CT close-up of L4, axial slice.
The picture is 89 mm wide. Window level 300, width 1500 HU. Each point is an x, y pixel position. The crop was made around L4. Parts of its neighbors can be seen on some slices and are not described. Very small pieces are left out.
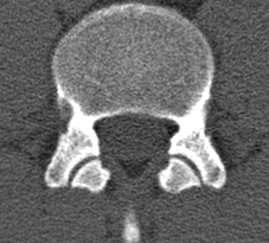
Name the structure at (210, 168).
The left superior articular process of L4.
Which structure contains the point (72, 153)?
The right superior articular process of L4.
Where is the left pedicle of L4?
(193, 122).
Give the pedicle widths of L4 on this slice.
Widths on this slice: right pedicle about 9 mm, left pedicle about 10 mm.